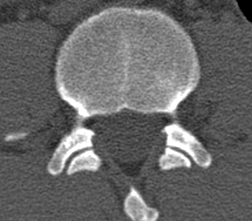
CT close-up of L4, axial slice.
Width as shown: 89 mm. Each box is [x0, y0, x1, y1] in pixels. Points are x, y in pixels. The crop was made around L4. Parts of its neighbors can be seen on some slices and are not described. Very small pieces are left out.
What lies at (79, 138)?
The right superior articular process of L4.
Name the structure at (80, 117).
The right pedicle of L4.
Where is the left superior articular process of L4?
Box [162, 124, 213, 169].